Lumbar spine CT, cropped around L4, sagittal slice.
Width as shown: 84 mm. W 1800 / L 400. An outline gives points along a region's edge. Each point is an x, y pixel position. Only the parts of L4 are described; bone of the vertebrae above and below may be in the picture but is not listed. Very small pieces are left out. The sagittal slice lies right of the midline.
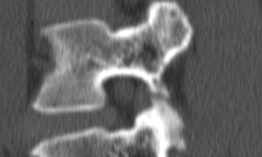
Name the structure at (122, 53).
The right pedicle of L4.
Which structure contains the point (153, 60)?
The right lamina and pars region of L4.
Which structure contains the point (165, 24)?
The right superior articular process of L4.
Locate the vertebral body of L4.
Outline 75,18 102,18 113,27 105,56 108,104 99,112 41,115 30,105 52,54 40,28.